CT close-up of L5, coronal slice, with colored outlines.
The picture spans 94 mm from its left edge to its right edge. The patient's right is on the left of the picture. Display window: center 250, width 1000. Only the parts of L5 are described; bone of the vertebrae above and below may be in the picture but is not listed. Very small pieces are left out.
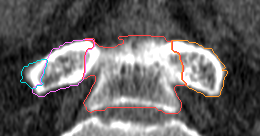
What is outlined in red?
The vertebral body of L5.
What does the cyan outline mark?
The right transverse process of L5.
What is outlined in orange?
The left pedicle of L5.
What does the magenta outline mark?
The right pedicle of L5.